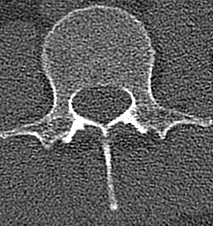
CT of the L2 vertebra, three planes.
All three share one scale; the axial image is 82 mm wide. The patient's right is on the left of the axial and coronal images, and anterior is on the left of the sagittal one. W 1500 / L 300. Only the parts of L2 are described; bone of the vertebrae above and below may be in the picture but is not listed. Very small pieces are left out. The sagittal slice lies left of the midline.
Image 1, axial, parts of L2: the vertebral body, both pedicles, both transverse processes, both laminae with the pars regions and the spinous process.
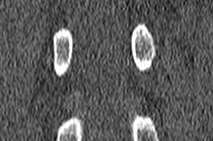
Image 2, coronal, parts of L2: both pedicles.
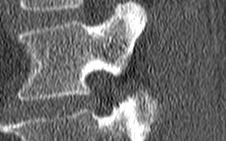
Image 3, sagittal, parts of L2: the vertebral body, the left pedicle, the left superior articular process, the left lamina and pars region and the left inferior articular process.
Width of the left pedicle on image 1: about 9 mm.